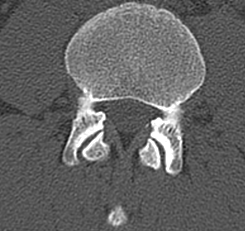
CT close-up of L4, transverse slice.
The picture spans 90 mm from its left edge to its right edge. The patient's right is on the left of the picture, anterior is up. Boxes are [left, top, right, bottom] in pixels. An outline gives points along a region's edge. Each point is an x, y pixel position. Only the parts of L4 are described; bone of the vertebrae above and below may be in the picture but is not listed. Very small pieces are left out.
- The slice cuts L4 through the vertebral body, both pedicles, both superior articular processes and the left lamina and pars region.
Position of the vertebral body of L4: box [63, 0, 207, 110].
The right pedicle of L4 is at box [78, 93, 98, 112].
The left pedicle of L4 is at box [158, 106, 183, 121].
Position of the right superior articular process of L4: box [61, 111, 106, 166].
Left superior articular process of L4: box [150, 116, 184, 176].
The left lamina and pars region of L4 is at outline 165,120 169,120 181,120 183,123 183,136 180,131 173,124 166,120.